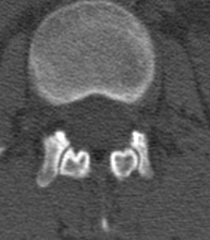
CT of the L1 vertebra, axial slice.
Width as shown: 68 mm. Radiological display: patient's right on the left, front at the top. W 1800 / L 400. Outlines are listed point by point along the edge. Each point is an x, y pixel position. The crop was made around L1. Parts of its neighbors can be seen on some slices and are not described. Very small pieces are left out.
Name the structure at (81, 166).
The right lamina of L1.
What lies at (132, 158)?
The left inferior articular process of L1.
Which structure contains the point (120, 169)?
The left lamina of L1.
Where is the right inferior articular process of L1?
Outline (67, 148) (75, 150) (70, 170) (66, 175) (55, 175) (57, 161).